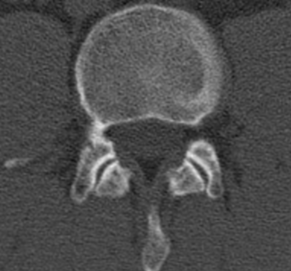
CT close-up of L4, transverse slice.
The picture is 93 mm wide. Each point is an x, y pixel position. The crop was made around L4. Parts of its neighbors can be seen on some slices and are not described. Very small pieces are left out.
Vertebral body of L4: (147, 61).
Position of the right pedicle of L4: (95, 130).
Position of the right transverse process of L4: (17, 161).
The right superior articular process of L4 is at (96, 154).
Left superior articular process of L4: (201, 152).
- Parts of L4 on this slice: the vertebral body, the right pedicle, the right transverse process and both superior articular processes.